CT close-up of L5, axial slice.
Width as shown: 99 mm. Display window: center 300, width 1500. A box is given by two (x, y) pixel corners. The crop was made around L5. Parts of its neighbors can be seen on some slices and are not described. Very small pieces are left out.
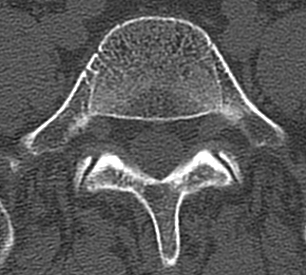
- Parts of L5 on this slice: the vertebral body, both pedicles, both transverse processes, both laminae with the pars regions, both inferior articular processes and the spinous process.
Position of the vertebral body of L5: box (66, 16)-(248, 123).
The right pedicle of L5 is at box (54, 99)-(96, 130).
The left pedicle of L5 is at box (220, 99)-(258, 134).
The right transverse process of L5 is at box (19, 117)-(67, 157).
Left transverse process of L5: box (250, 112)-(289, 147).
Position of the right lamina and pars region of L5: box (95, 153)-(162, 198).
Left lamina and pars region of L5: box (161, 146)-(217, 198).
Right inferior articular process of L5: box (83, 160)-(99, 193).
The left inferior articular process of L5 is at box (211, 154)-(234, 188).
Position of the spinous process of L5: box (136, 197)-(184, 268).